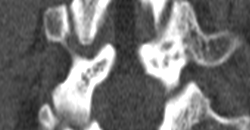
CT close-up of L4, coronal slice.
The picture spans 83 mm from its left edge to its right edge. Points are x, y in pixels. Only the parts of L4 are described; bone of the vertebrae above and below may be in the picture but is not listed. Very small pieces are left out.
The slice cuts L4 through the left transverse process, both superior articular processes, both laminae with the pars regions and the right inferior articular process.
The left transverse process of L4 is at (225, 43).
The right superior articular process of L4 is at (55, 20).
The left superior articular process of L4 is at (182, 21).
Position of the right lamina and pars region of L4: (88, 73).
Left lamina and pars region of L4: (164, 59).
Position of the right inferior articular process of L4: (74, 101).